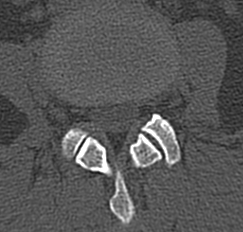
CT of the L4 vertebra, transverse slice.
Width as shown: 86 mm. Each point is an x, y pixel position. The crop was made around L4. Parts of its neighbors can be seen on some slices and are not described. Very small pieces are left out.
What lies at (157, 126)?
The left superior articular process of L4.
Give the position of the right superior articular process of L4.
(73, 138).